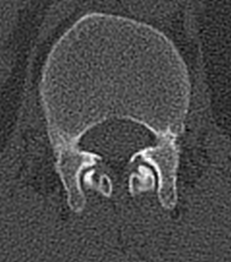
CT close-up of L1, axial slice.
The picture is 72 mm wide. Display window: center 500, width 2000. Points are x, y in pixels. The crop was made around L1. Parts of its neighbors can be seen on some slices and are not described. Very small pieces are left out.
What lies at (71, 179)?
The right superior articular process of L1.
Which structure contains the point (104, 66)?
The vertebral body of L1.
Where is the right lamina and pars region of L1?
(62, 158); (93, 158).
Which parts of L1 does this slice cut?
The vertebral body, both pedicles, both superior articular processes and both laminae with the pars regions.